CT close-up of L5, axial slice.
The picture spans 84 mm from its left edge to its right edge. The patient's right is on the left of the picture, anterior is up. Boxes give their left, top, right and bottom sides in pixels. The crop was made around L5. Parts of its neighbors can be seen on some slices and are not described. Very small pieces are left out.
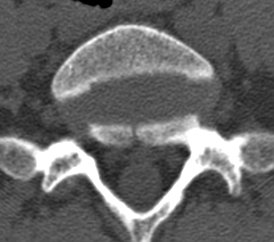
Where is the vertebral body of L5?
Box left=50, top=23, right=215, bottom=102.